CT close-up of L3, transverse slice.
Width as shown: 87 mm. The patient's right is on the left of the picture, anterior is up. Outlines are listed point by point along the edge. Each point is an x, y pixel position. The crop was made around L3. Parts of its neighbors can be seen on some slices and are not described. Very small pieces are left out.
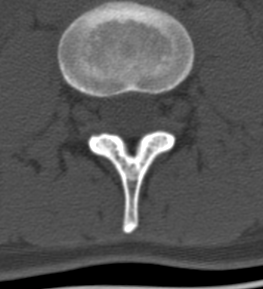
Parts of L3 on this slice: the vertebral body, both laminae and the spinous process.
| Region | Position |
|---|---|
| vertebral body of L3 | outline (110, 0) (159, 7) (189, 28) (197, 64) (178, 90) (94, 101) (64, 85) (54, 62) (61, 28) |
| right lamina of L3 | outline (103, 132) (116, 133) (124, 139) (132, 155) (132, 171) (118, 174) (107, 160) (89, 151) (88, 138) |
| left lamina of L3 | outline (154, 130) (173, 133) (176, 136) (175, 147) (158, 157) (147, 172) (132, 171) (132, 155) (136, 152) (139, 139) (143, 134) |
| spinous process of L3 | outline (130, 171) (147, 173) (139, 201) (138, 229) (132, 234) (124, 234) (121, 229) (124, 197) (118, 174) |